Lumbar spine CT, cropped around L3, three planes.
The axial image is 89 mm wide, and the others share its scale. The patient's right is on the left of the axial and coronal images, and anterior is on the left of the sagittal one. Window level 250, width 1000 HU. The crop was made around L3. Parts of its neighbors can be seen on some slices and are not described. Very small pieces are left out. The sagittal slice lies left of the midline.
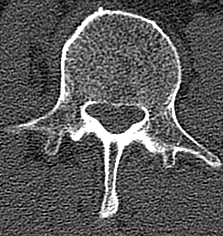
Image 1, axial, parts of L3: the vertebral body, both pedicles, both transverse processes, both laminae with the pars regions and the spinous process.
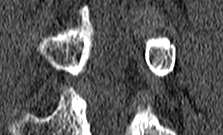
Image 2, coronal, parts of L3: both pedicles, the right transverse process, the right superior articular process and the right lamina and pars region.
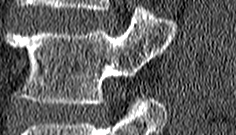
Image 3, sagittal, parts of L3: the vertebral body, the left pedicle, the left superior articular process and the left lamina and pars region.
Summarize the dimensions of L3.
- On image 1 the right pedicle is about 13 mm wide and the left pedicle about 13 mm.
- On image 1 the pedicles lie about 22 mm apart.
- Midline anteroposterior diameter of the bony canal: about 11 mm.